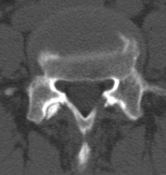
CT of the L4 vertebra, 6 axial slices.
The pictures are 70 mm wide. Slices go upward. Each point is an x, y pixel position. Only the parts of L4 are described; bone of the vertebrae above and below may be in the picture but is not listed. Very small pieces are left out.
Image 1, axial, parts of L4: right inferior articular process of L4 at (53, 109); spinous process of L4 at (84, 154).
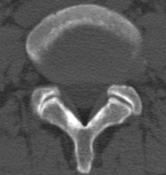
Image 2, axial, parts of L4: vertebral body of L4 at (38, 41); right lamina of L4 at (62, 117); left lamina of L4 at (106, 116); right inferior articular process of L4 at (49, 106); left inferior articular process of L4 at (123, 109); spinous process of L4 at (84, 154).
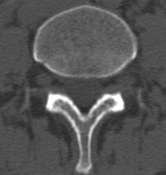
Image 3, axial, parts of L4: vertebral body of L4 at (85, 41); right lamina of L4 at (56, 102); left lamina of L4 at (108, 103); spinous process of L4 at (84, 137).
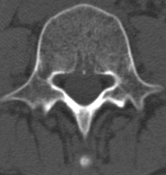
Image 4, axial, parts of L4: vertebral body of L4 at (84, 38); right pedicle of L4 at (41, 79); left pedicle of L4 at (128, 77); right transverse process of L4 at (17, 94); left transverse process of L4 at (146, 88); right lamina and pars region of L4 at (45, 100); left lamina and pars region of L4 at (119, 97); spinous process of L4 at (84, 130).
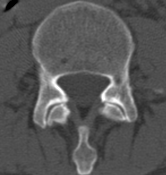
Image 5, axial, parts of L4: vertebral body of L4 at (78, 37); right pedicle of L4 at (46, 79); left pedicle of L4 at (121, 79); right superior articular process of L4 at (48, 97); left superior articular process of L4 at (118, 95).
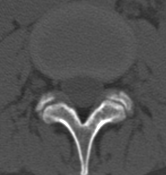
Image 6, axial, parts of L4: right superior articular process of L4 at (48, 97); left superior articular process of L4 at (123, 98).
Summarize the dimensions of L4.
Widths on image 4: right pedicle about 10 mm, left pedicle about 11 mm. The interpedicular distance on image 4 is about 25 mm. The bony canal measures about 12 mm from front to back in the midline. The body is about 43 mm wide and 31 mm deep at mid-height.